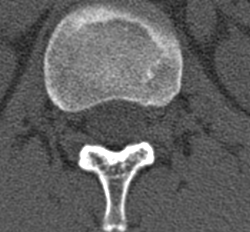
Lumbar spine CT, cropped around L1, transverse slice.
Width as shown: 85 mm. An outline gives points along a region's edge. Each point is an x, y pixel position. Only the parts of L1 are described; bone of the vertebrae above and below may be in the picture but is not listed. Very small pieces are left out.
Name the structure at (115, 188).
The spinous process of L1.
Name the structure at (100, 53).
The vertebral body of L1.
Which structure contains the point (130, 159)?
The left lamina of L1.
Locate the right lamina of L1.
Outline (87, 143) (101, 144) (114, 151) (114, 176) (98, 178) (77, 166) (78, 151).
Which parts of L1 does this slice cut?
The vertebral body, both laminae and the spinous process.